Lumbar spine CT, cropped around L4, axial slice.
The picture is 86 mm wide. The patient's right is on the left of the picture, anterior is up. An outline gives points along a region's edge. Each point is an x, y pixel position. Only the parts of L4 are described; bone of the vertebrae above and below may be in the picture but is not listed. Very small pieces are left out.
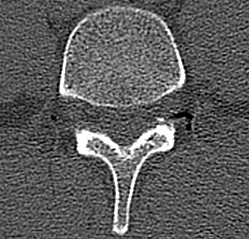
The slice cuts L4 through the vertebral body, both laminae and the spinous process.
The vertebral body of L4 is at outline (118, 3) (164, 16) (181, 48) (185, 86) (128, 110) (64, 100) (58, 79) (69, 31) (88, 12).
Right lamina of L4: outline (77, 129) (105, 132) (124, 146) (124, 167) (109, 168) (99, 159) (80, 155) (76, 151).
The left lamina of L4 is at outline (159, 117) (165, 118) (168, 125) (174, 124) (174, 147) (149, 158) (141, 169) (124, 168) (124, 146) (155, 126).
Spinous process of L4: outline (124, 167) (140, 169) (140, 175) (131, 203) (130, 227) (121, 236) (113, 232) (115, 190) (110, 168).